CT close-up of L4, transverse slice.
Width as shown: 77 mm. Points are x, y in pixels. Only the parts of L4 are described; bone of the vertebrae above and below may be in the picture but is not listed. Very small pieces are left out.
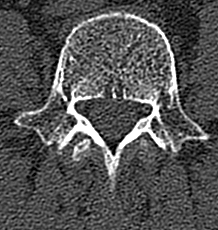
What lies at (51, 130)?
The right lamina and pars region of L4.
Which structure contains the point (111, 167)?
The spinous process of L4.
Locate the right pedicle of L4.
(59, 103).
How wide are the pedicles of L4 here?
Widths on this slice: right pedicle about 10 mm, left pedicle about 11 mm.